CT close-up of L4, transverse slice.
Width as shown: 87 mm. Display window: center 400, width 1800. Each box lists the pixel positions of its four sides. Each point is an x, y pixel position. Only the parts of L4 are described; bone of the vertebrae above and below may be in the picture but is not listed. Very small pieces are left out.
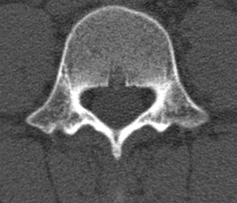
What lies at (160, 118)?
The left lamina and pars region of L4.
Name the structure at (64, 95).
The right pedicle of L4.
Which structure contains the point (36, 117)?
The right transverse process of L4.
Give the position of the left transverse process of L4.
Box left=188, top=103, right=211, bottom=126.
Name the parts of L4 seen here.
The vertebral body, both pedicles, both transverse processes, both laminae with the pars regions and the spinous process.
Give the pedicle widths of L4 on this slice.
Widths on this slice: right pedicle about 11 mm, left pedicle about 11 mm.